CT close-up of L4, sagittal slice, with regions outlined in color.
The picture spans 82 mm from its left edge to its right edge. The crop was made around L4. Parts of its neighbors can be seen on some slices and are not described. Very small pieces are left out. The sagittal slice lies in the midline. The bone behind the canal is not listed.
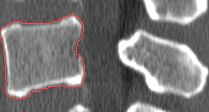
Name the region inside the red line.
The vertebral body of L4.